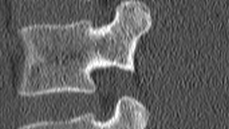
CT of the L3 vertebra, sagittal slice.
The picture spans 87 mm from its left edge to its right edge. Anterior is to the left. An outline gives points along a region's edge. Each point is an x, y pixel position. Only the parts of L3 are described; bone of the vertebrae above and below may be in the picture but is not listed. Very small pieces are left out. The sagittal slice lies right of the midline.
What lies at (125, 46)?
The right lamina and pars region of L3.
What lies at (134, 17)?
The right superior articular process of L3.
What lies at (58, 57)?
The vertebral body of L3.
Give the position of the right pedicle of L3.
Outline 111,23 115,68 97,70 94,28.